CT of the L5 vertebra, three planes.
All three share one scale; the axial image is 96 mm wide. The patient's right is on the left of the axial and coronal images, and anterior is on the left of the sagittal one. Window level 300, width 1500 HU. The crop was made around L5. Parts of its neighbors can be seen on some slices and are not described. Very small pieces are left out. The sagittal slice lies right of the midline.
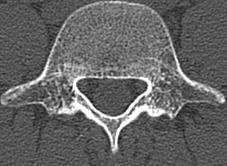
Image 1, axial, parts of L5: the vertebral body, both pedicles, both transverse processes, both laminae with the pars regions and the spinous process.
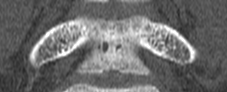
Image 2, coronal, parts of L5: the vertebral body, both pedicles and both transverse processes.
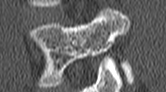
Image 3, sagittal, parts of L5: the vertebral body, the right pedicle, the right superior articular process, the right lamina and pars region and the right inferior articular process.
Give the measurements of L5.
The bony canal measures about 16 mm from front to back in the midline.